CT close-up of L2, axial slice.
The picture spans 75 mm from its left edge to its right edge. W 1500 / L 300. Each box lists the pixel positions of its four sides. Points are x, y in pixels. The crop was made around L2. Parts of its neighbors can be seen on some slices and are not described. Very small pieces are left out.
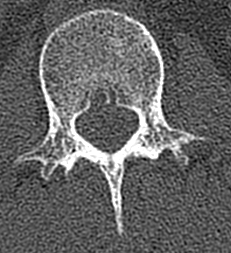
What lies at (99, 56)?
The vertebral body of L2.
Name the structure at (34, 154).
The right transverse process of L2.
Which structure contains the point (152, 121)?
The left pedicle of L2.
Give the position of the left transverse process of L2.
Box left=182, top=131, right=209, bottom=145.
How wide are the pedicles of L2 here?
Widths on this slice: right pedicle about 9 mm, left pedicle about 9 mm.